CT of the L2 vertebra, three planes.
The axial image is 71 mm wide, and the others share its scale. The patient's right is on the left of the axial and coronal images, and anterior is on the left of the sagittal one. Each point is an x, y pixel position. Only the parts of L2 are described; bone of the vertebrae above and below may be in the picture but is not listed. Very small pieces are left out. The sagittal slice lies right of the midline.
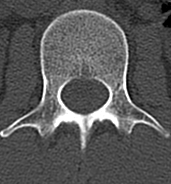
Image 1, axial, parts of L2: vertebral body of L2 at (82, 44); right pedicle of L2 at (50, 95); left pedicle of L2 at (119, 94); right transverse process of L2 at (29, 119); left transverse process of L2 at (141, 116); right superior articular process of L2 at (46, 132); right lamina and pars region of L2 at (52, 116); left lamina and pars region of L2 at (120, 115); spinous process of L2 at (83, 135).
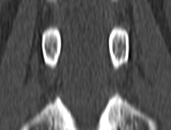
Image 2, coronal, parts of L2: right pedicle of L2 at (51, 43); left pedicle of L2 at (118, 40).
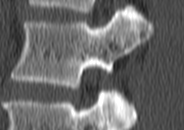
Image 3, sagittal, parts of L2: vertebral body of L2 at (54, 53); right pedicle of L2 at (95, 54); right superior articular process of L2 at (127, 26); right lamina and pars region of L2 at (114, 51).
On image 1 the right pedicle is about 8 mm wide and the left pedicle about 8 mm. On image 1 the pedicles lie about 19 mm apart. Midline anteroposterior diameter of the bony canal: about 14 mm.